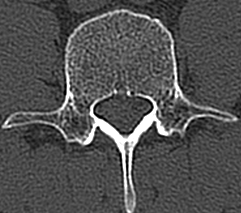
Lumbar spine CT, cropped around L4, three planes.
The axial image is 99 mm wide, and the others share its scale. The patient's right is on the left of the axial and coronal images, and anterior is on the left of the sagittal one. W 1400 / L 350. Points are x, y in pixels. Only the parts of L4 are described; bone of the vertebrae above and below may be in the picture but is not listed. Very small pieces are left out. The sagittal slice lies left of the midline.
Image 1, axial, parts of L4: vertebral body of L4 at (124, 52); right pedicle of L4 at (75, 99); left pedicle of L4 at (170, 96); right transverse process of L4 at (18, 119); left transverse process of L4 at (198, 111); right lamina and pars region of L4 at (80, 127); left lamina and pars region of L4 at (167, 120); spinous process of L4 at (129, 198).
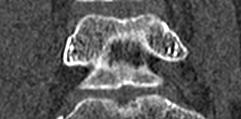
Image 2, coronal, parts of L4: vertebral body of L4 at (123, 64); right pedicle of L4 at (80, 47); left pedicle of L4 at (164, 44).
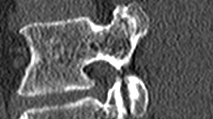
Image 3, sagittal, parts of L4: vertebral body of L4 at (57, 63); left pedicle of L4 at (96, 48); left superior articular process of L4 at (129, 20); left lamina and pars region of L4 at (120, 50); left inferior articular process of L4 at (139, 97).
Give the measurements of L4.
On image 1 the right pedicle is about 14 mm wide and the left pedicle about 14 mm. The interpedicular distance on image 1 is about 22 mm. The bony canal measures about 14 mm from front to back in the midline.